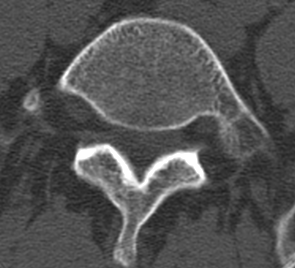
Lumbar spine CT, cropped around L5, axial slice.
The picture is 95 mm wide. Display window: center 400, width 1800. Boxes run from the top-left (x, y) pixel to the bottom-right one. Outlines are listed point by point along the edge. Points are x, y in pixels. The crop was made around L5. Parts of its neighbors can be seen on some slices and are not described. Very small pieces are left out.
The slice cuts L5 through the vertebral body, both pedicles, the left transverse process, both laminae with the pars regions and the spinous process.
{"vertebral body of L5": "box (61, 15) to (241, 134)", "right pedicle of L5": "box (21, 87) to (45, 114); box (56, 75) to (80, 98)", "left pedicle of L5": "box (204, 96) to (259, 136)", "left transverse process of L5": "box (241, 121) to (272, 152)", "right lamina and pars region of L5": "box (70, 140) to (139, 194)", "left lamina and pars region of L5": "box (136, 143) to (209, 196)", "spinous process of L5": "outline 101,192 172,197 141,228 138,255 132,267 123,267 112,255 123,215"}